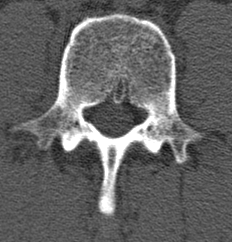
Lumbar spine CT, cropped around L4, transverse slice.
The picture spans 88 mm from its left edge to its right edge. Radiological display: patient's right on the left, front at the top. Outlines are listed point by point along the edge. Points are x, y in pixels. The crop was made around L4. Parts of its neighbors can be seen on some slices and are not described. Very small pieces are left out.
{"vertebral body of L4": "outline 109,13 148,19 164,31 177,58 176,96 145,108 108,102 90,107 58,92 60,60 72,29 87,17", "right pedicle of L4": "outline 58,92 90,106 84,111 87,123 42,119 41,114 52,105", "left pedicle of L4": "outline 173,96 176,96 178,110 185,122 183,128 176,126 136,126 140,124 147,116 147,113 143,108 156,105", "right transverse process of L4": "outline 40,115 42,116 41,128 36,134 24,130 14,130 21,122", "left transverse process of L4": "outline 184,123 207,137 185,144", "right lamina and pars region of L4": "outline 42,119 89,122 104,134 113,136 112,163 102,164 96,147 87,140 70,153 64,153 57,138 49,149 39,149 35,134 41,127", "left lamina and pars region of L4": "outline 134,126 182,127 188,142 188,161 177,165 166,143 162,147 160,155 152,155 139,144 136,144 127,152 121,165 112,163 114,137 122,135", "spinous process of L4": "outline 104,163 120,164 116,187 116,209 114,216 106,218 98,212"}
Of L4, the slice shows the vertebral body, both pedicles, both transverse processes, both laminae with the pars regions and the spinous process. Widths on this slice: right pedicle about 12 mm, left pedicle about 12 mm. The interpedicular distance on this slice is about 24 mm.